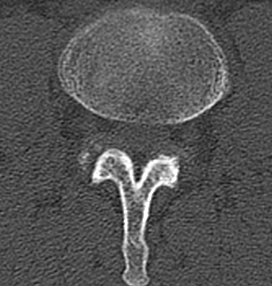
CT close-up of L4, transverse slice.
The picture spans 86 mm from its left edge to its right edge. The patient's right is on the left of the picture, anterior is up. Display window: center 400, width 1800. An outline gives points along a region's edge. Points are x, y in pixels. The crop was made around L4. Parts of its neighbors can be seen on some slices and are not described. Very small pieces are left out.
Of L4, the slice shows the vertebral body, both laminae and the spinous process.
Vertebral body of L4: outline (124, 2) (200, 17) (228, 54) (235, 94) (190, 122) (161, 128) (100, 120) (67, 100) (53, 78) (62, 45).
The right lamina of L4 is at outline (109, 147) (120, 148) (132, 158) (138, 177) (138, 204) (120, 204) (111, 181) (89, 185) (94, 160).
Position of the left lamina of L4: outline (160, 153) (179, 153) (179, 192) (162, 188) (155, 195) (152, 205) (140, 205) (138, 177) (148, 160).
Spinous process of L4: outline (139, 203) (152, 205) (145, 233) (147, 243) (153, 248) (148, 258) (148, 274) (152, 278) (149, 285) (128, 285) (121, 278) (125, 264) (120, 249) (124, 230) (120, 204).